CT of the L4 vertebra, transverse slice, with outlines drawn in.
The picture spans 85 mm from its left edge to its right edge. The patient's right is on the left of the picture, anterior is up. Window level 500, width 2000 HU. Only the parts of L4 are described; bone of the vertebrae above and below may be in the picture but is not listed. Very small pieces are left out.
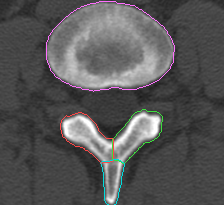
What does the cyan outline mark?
The spinous process of L4.
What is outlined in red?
The right lamina of L4.
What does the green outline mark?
The left lamina of L4.
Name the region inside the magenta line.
The vertebral body of L4.